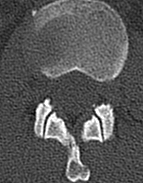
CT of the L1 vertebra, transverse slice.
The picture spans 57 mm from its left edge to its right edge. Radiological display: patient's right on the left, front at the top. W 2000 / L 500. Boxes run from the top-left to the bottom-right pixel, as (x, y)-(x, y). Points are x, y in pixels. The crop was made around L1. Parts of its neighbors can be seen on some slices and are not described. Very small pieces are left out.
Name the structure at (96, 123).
The left inferior articular process of L1.
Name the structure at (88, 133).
The left lamina of L1.
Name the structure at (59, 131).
The right lamina of L1.
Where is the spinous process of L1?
Box (65, 146)-(90, 182).
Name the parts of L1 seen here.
Both laminae, both inferior articular processes and the spinous process.